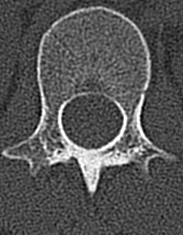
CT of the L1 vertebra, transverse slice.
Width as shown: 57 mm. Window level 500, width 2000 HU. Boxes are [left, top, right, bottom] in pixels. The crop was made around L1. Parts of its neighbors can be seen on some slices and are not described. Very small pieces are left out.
Vertebral body of L1: box [35, 5, 152, 114].
The right pedicle of L1 is at box [36, 105, 63, 130].
Position of the left pedicle of L1: box [120, 112, 142, 132].
The right transverse process of L1 is at box [1, 144, 21, 159].
Position of the left transverse process of L1: box [154, 147, 176, 161].
The right lamina and pars region of L1 is at box [21, 129, 93, 173].
Left lamina and pars region of L1: box [92, 130, 157, 173].
Position of the spinous process of L1: box [82, 172, 101, 199].
- Parts of L1 on this slice: the vertebral body, both pedicles, both transverse processes, both laminae with the pars regions and the spinous process.
- Width of the right pedicle on this slice: about 7 mm.